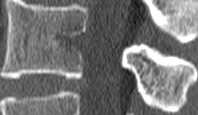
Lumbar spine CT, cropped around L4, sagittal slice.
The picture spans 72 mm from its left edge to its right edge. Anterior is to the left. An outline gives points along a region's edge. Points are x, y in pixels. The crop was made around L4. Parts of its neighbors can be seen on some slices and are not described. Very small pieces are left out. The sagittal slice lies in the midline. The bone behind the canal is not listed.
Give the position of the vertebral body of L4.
Outline 6,0 88,7 88,29 81,39 84,78 65,79 48,73 1,78.
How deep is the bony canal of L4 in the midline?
Midline anteroposterior diameter of the bony canal: about 15 mm.